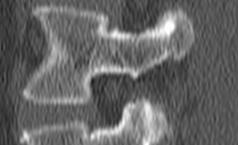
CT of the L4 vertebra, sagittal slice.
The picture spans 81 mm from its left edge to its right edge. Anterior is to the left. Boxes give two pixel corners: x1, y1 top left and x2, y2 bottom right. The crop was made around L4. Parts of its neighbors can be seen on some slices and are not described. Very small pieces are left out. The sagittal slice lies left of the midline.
Vertebral body of L4: box x1=20 y1=2 x2=123 y2=104.
Position of the left pedicle of L4: box x1=104 y1=30 x2=136 y2=82.
Position of the left superior articular process of L4: box x1=143 y1=2 x2=194 y2=65.
Left lamina and pars region of L4: box x1=136 y1=30 x2=157 y2=78.
Of L4, the slice shows the vertebral body, the left pedicle, the left superior articular process and the left lamina and pars region.